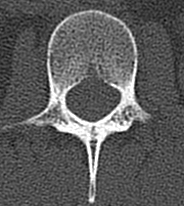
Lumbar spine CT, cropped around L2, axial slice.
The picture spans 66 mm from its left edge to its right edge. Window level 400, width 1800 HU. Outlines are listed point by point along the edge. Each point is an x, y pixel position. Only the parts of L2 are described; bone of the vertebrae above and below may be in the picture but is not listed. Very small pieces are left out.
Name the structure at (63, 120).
The right lamina and pars region of L2.
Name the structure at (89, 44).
The vertebral body of L2.
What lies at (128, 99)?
The left pedicle of L2.
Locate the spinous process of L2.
Outline 85,143 101,144 94,203 88,202 89,172.
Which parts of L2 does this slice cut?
The vertebral body, both pedicles, both laminae with the pars regions and the spinous process.
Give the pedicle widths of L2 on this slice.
On this slice the right pedicle is about 6 mm wide and the left pedicle about 5 mm.